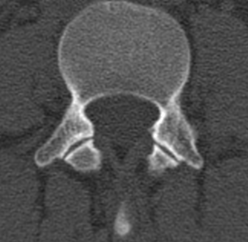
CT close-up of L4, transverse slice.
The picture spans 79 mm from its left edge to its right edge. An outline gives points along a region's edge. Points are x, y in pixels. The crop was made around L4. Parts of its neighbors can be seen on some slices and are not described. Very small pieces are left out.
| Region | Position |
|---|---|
| vertebral body of L4 | outline 97,0 156,5 179,19 193,52 185,91 153,103 133,97 89,103 67,91 55,46 67,21 |
| right pedicle of L4 | outline 69,92 90,102 86,109 89,120 60,123 68,104 |
| left pedicle of L4 | outline 183,91 183,110 194,128 159,123 157,121 159,112 152,102 |
| right superior articular process of L4 | outline 88,120 94,125 95,134 92,139 85,139 76,144 65,160 58,160 48,167 39,167 35,163 36,150 52,131 |
| left superior articular process of L4 | outline 156,121 176,127 196,146 203,158 202,169 194,170 183,163 176,164 168,151 154,143 150,127 |
| left lamina and pars region of L4 | outline 176,127 193,127 197,133 197,148 |
Parts of L4 on this slice: the vertebral body, both pedicles, both superior articular processes and the left lamina and pars region. On this slice the pedicles lie about 22 mm apart.